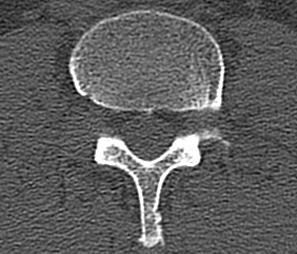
CT close-up of L4, axial slice.
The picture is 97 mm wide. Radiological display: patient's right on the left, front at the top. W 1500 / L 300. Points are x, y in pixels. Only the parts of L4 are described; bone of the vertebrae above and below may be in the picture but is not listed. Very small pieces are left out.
The vertebral body of L4 is at (153, 59).
Left pedicle of L4, in 2 parts: (196, 128); (217, 117).
Right lamina of L4: (111, 151).
Position of the left lamina and pars region of L4: (186, 150).
The spinous process of L4 is at (149, 192).
- Parts of L4 on this slice: the vertebral body, the left pedicle, the right lamina, the left lamina and pars region and the spinous process.